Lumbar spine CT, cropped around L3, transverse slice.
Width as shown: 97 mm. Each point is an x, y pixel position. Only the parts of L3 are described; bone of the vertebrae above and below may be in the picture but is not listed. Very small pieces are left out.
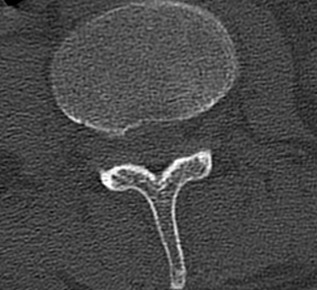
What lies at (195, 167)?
The left lamina of L3.
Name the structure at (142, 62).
The vertebral body of L3.
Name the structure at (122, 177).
The right lamina of L3.
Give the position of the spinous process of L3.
(164, 211).
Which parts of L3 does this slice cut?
The vertebral body, both laminae and the spinous process.